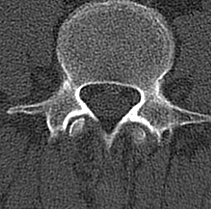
CT close-up of L3, 7 transverse slices.
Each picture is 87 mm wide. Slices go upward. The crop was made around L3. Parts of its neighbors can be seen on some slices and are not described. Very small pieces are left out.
Image 1, axial, parts of L3: both inferior articular processes.
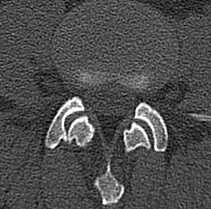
Image 2, axial, parts of L3: both laminae, both inferior articular processes and the spinous process.
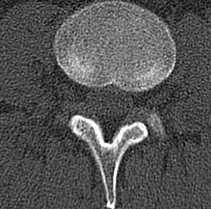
Image 3, axial, parts of L3: the vertebral body, both laminae and the spinous process.
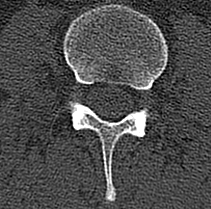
Image 4, axial, parts of L3: the vertebral body, both laminae and the spinous process.
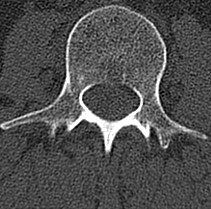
Image 5, axial, parts of L3: the vertebral body, both pedicles, both transverse processes, both laminae with the pars regions and the spinous process.
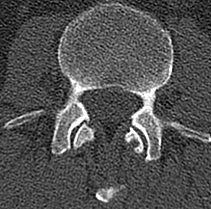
Image 6, axial, parts of L3: the vertebral body, both pedicles, both transverse processes, both superior articular processes and both laminae with the pars regions.
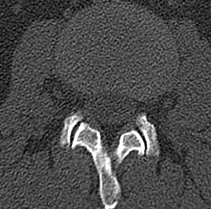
Image 7, axial, parts of L3: both superior articular processes.
- On image 5 the right pedicle is about 9 mm wide and the left pedicle about 9 mm.
- The interpedicular distance on image 5 is about 23 mm.
- Midline anteroposterior diameter of the bony canal: about 15 mm.
- The body is about 41 mm wide and 33 mm deep at mid-height.